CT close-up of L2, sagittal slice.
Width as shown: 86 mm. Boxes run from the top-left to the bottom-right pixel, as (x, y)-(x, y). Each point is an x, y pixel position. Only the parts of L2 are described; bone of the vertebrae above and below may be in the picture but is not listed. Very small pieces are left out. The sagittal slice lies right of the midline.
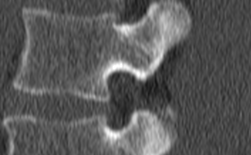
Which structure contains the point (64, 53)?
The vertebral body of L2.
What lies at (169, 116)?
The right inferior articular process of L2.
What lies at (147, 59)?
The right lamina and pars region of L2.
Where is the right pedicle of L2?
Box (110, 22)-(134, 74).